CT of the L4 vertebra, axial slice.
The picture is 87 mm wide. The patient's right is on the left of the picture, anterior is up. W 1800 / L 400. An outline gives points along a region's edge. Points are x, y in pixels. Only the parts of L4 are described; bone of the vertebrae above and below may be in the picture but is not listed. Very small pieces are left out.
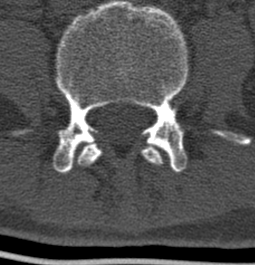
Vertebral body of L4: outline 109,0 154,5 179,24 191,75 172,103 90,111 68,105 59,93 54,58 62,32 77,14.
Position of the right pedicle of L4: outline 69,105 88,107 91,110 86,119 69,119.
Position of the left pedicle of L4: outline 165,103 172,103 178,110 177,122 156,121 155,115 150,108.
Right transverse process of L4: outline 28,128 31,129 31,132 25,136 11,136 11,132 15,129.
Position of the left transverse process of L4: outline 212,128 246,134 254,140 249,146 235,145 210,134 208,131.
Position of the right superior articular process of L4: outline 71,123 94,128 94,142 82,145 73,169 60,174 51,167 51,157 58,143 58,132.
Position of the left superior articular process of L4: outline 156,123 168,126 182,141 189,157 185,171 173,172 165,154 155,146 147,144 145,129.
Position of the right lamina and pars region of L4: outline 69,119 87,119 87,121 94,128 77,123 72,123 66,127.
Left lamina and pars region of L4: outline 155,121 170,123 178,121 185,129 183,143 167,126 160,123 153,124.
Findings: The slice cuts L4 through the vertebral body, both pedicles, both transverse processes, both superior articular processes and both laminae with the pars regions. Width of the left pedicle on this slice: about 7 mm.